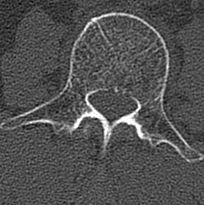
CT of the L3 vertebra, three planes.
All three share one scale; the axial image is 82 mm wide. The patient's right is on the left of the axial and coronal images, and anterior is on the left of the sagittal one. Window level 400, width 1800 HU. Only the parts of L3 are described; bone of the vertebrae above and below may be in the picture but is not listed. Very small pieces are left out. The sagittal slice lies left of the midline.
Image 1, axial, parts of L3: the vertebral body, both pedicles, both transverse processes, both superior articular processes, both laminae with the pars regions and the spinous process.
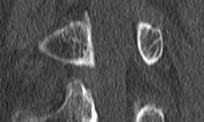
Image 2, coronal, parts of L3: the left pedicle, the right transverse process, the right superior articular process and the right lamina and pars region.
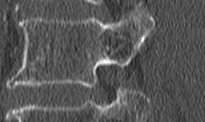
Image 3, sagittal, parts of L3: the vertebral body, the left pedicle, the left superior articular process and the left lamina and pars region.
Widths on image 1: right pedicle about 12 mm, left pedicle about 11 mm. On image 1 the pedicles lie about 18 mm apart. The bony canal measures about 10 mm from front to back in the midline.